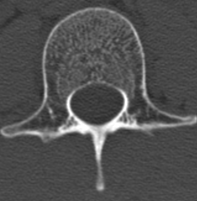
CT of the L2 vertebra, three planes.
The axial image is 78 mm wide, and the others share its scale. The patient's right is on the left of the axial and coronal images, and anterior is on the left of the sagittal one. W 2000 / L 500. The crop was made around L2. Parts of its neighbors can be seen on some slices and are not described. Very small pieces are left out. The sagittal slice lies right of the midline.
Image 1, axial, parts of L2: the vertebral body, both pedicles, both transverse processes, both laminae with the pars regions and the spinous process.
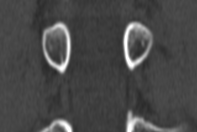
Image 2, coronal, parts of L2: both pedicles.
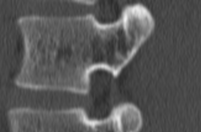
Image 3, sagittal, parts of L2: the vertebral body, the right pedicle, the right superior articular process and the right lamina and pars region.
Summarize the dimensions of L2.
Summary: Width of the left pedicle on image 1: about 10 mm. Midline anteroposterior diameter of the bony canal: about 15 mm.